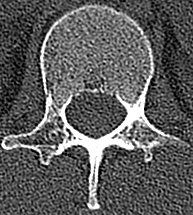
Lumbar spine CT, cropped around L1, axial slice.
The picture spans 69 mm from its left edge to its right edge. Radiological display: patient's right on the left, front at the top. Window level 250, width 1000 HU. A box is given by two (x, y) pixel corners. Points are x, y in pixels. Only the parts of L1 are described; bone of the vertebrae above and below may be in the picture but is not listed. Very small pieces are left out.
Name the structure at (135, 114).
The left pedicle of L1.
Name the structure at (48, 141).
The right lamina and pars region of L1.
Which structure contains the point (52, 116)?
The right pedicle of L1.
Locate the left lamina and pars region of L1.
Box (94, 122)-(159, 156).
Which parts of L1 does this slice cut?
The vertebral body, both pedicles, both transverse processes, both laminae with the pars regions and the spinous process.
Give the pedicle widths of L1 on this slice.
Widths on this slice: right pedicle about 8 mm, left pedicle about 6 mm.